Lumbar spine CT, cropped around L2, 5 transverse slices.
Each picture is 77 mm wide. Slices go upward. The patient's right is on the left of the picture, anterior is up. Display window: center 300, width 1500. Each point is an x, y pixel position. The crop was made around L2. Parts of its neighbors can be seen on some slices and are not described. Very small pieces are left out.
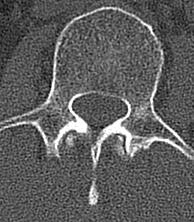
Image 1, axial, parts of L2: left inferior articular process of L2 at (119, 147).
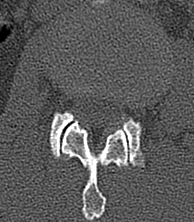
Image 2, axial, parts of L2: right lamina of L2 at (80, 149); left lamina of L2 at (111, 153); right inferior articular process of L2 at (73, 129); left inferior articular process of L2 at (121, 136); spinous process of L2 at (93, 200).
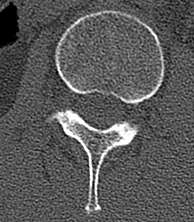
Image 3, axial, parts of L2: vertebral body of L2 at (112, 52); right lamina of L2 at (75, 127); left lamina of L2 at (121, 134); spinous process of L2 at (94, 163).
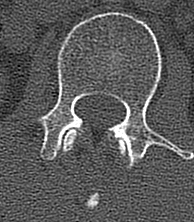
Image 4, axial, parts of L2: vertebral body of L2 at (113, 54); right pedicle of L2 at (65, 104); left pedicle of L2 at (137, 114); left transverse process of L2 at (155, 138); right superior articular process of L2 at (65, 124); left superior articular process of L2 at (129, 139); right lamina and pars region of L2 at (48, 122); left lamina and pars region of L2 at (140, 130).
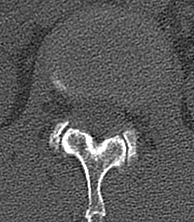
Image 5, axial, parts of L2: right superior articular process of L2 at (54, 139); left superior articular process of L2 at (131, 136).
On image 4 the left pedicle is about 9 mm wide. The vertebral body measures about 40 mm across at its waist and 34 mm from front to back.